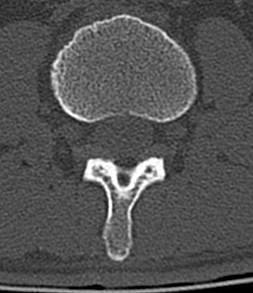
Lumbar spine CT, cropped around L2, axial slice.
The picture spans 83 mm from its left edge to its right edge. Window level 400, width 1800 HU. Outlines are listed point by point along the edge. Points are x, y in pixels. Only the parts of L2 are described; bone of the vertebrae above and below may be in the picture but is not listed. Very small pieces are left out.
Vertebral body of L2: outline 120,12 161,26 191,56 199,97 184,117 167,124 127,116 83,124 60,111 50,89 55,54 76,28.
Right lamina of L2: outline 92,157 113,158 119,166 123,167 121,200 108,202 103,189 98,184 83,181 84,164 87,158.
The left lamina of L2 is at outline 150,156 160,156 166,160 168,171 164,182 149,187 138,201 121,200 122,182 127,180 126,176 122,175 122,168 132,168 140,160.
Position of the spinous process of L2: outline 111,200 137,201 132,212 134,244 123,262 109,259 101,238 107,202.
- Of L2, the slice shows the vertebral body, both laminae and the spinous process.